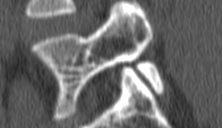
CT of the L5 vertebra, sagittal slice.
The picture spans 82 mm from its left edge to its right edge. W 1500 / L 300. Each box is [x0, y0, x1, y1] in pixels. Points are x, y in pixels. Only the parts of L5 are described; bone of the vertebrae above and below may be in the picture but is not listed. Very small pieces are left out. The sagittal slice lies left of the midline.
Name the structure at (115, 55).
The left lamina and pars region of L5.
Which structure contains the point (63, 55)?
The vertebral body of L5.
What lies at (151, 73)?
The left inferior articular process of L5.
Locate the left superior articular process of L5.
Box [103, 0, 153, 40].